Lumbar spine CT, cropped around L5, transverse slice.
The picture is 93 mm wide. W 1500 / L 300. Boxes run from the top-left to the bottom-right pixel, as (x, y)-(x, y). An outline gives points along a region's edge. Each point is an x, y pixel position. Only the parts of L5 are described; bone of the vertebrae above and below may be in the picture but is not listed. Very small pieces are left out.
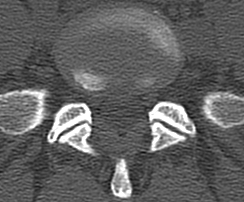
Vertebral body of L5: outline (132, 7) (159, 16) (175, 33) (183, 51) (182, 62) (176, 68) (173, 62) (157, 51) (145, 34) (131, 28) (109, 28) (97, 23) (97, 17) (106, 11).
The right lamina of L5 is at outline (86, 140) (101, 157) (94, 157) (72, 148) (79, 146).
Position of the left lamina of L5: outline (153, 136) (158, 141) (166, 144) (168, 148) (143, 155) (148, 151).
Position of the right inferior articular process of L5: box (58, 123)-(92, 148).
Position of the left inferior articular process of L5: box (149, 120)-(187, 147).
Position of the spinous process of L5: box (108, 161)-(134, 199).
- Parts of L5 on this slice: the vertebral body, both laminae, both inferior articular processes and the spinous process.